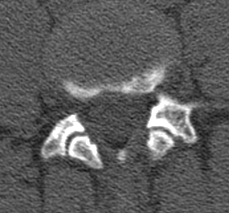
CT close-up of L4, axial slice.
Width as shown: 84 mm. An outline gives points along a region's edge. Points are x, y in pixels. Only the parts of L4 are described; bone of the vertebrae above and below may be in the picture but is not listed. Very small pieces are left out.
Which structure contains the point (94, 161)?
The right lamina of L4.
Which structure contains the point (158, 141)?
The left inferior articular process of L4.
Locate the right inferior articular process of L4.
Outline 76,135 90,136 90,154 86,163 77,162 67,156 67,145.